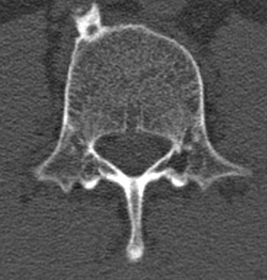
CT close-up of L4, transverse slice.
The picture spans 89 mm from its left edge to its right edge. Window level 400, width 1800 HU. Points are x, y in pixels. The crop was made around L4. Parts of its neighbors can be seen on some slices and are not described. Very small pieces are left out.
Parts of L4 on this slice: the vertebral body, both pedicles, both transverse processes, both laminae with the pars regions and the spinous process. On this slice the right pedicle is about 13 mm wide and the left pedicle about 14 mm. On this slice the pedicles lie about 25 mm apart.
Position of the vertebral body of L4: (124, 77).
Position of the right pedicle of L4: (71, 142).
Left pedicle of L4: (192, 140).
Right transverse process of L4: (44, 171).
Position of the left transverse process of L4: (221, 168).
The right lamina and pars region of L4 is at (68, 172).
Position of the left lamina and pars region of L4: (180, 171).
Spinous process of L4: (134, 252).